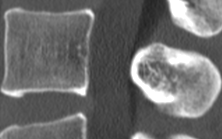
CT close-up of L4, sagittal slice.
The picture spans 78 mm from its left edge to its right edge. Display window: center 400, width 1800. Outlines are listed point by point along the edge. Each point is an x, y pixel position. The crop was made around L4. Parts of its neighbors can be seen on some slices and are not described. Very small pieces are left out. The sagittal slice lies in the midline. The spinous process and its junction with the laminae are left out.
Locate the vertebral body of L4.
Outline (9, 8) (38, 13) (90, 8) (96, 13) (89, 51) (91, 86) (86, 97) (60, 91) (21, 98) (0, 93) (3, 13).
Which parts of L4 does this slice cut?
The vertebral body.
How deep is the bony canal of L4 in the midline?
The bony canal measures about 14 mm from front to back in the midline.